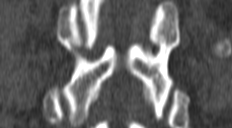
CT close-up of L4, coronal slice.
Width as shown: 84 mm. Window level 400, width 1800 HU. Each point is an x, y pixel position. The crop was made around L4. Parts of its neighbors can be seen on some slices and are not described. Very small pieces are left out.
- The slice cuts L4 through the left transverse process, both superior articular processes, both laminae with the pars regions and both inferior articular processes.
Position of the left transverse process of L4: (222, 48).
Right superior articular process of L4: (68, 33).
The left superior articular process of L4 is at (165, 21).
Position of the right lamina and pars region of L4: (89, 75).
The left lamina and pars region of L4 is at (151, 68).
Right inferior articular process of L4: (78, 106).
Left inferior articular process of L4: (159, 101).